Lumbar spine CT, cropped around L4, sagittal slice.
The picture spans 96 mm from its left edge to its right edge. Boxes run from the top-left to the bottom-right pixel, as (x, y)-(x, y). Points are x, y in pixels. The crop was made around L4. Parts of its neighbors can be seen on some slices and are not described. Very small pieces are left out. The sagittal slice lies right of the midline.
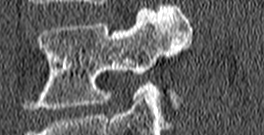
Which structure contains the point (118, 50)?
The right pedicle of L4.
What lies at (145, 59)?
The right lamina and pars region of L4.
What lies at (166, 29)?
The right superior articular process of L4.
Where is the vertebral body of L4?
Box (23, 23)-(113, 110).